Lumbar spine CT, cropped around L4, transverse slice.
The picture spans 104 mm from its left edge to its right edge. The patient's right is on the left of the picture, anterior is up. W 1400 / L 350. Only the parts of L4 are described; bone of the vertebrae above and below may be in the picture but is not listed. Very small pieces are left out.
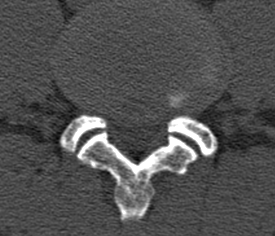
Of L4, the slice shows both laminae, both inferior articular processes and the spinous process.